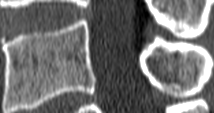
Lumbar spine CT, cropped around L5, sagittal slice.
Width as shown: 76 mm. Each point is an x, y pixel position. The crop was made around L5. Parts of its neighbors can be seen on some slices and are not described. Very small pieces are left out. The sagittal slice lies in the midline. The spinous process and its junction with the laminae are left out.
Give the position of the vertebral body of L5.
(38, 66).
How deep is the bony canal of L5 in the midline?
The bony canal measures about 17 mm from front to back in the midline.